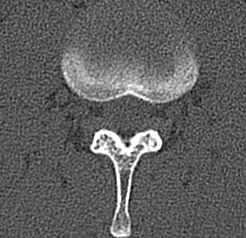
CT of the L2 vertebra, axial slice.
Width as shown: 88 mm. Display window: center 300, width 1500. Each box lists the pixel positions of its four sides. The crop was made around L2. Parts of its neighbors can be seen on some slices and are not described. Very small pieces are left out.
Parts of L2 on this slice: the vertebral body, both laminae and the spinous process.
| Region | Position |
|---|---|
| vertebral body of L2 | box left=58, top=35, right=200, bottom=105 |
| right lamina of L2 | box left=88, top=128, right=125, bottom=164 |
| left lamina of L2 | box left=125, top=127, right=164, bottom=163 |
| spinous process of L2 | box left=109, top=162, right=137, bottom=237 |